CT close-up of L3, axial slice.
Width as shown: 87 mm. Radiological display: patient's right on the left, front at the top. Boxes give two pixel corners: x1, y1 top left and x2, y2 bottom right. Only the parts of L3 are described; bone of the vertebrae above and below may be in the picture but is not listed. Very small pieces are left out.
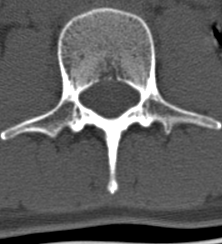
{"vertebral body of L3": "box x1=56 y1=7 x2=156 y2=91", "right pedicle of L3": "box x1=53 y1=86 x2=86 y2=110", "left pedicle of L3": "box x1=134 y1=79 x2=170 y2=106", "right transverse process of L3": "box x1=0 y1=111 x2=51 y2=141", "left transverse process of L3": "box x1=169 y1=104 x2=221 y2=131", "right lamina and pars region of L3": "box x1=46 y1=107 x2=111 y2=139", "left lamina and pars region of L3": "box x1=111 y1=105 x2=176 y2=137", "spinous process of L3": "box x1=105 y1=137 x2=121 y2=194"}
Parts of L3 on this slice: the vertebral body, both pedicles, both transverse processes, both laminae with the pars regions and the spinous process. On this slice the right pedicle is about 8 mm wide and the left pedicle about 8 mm.